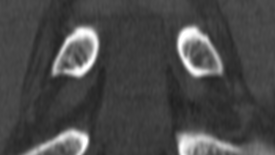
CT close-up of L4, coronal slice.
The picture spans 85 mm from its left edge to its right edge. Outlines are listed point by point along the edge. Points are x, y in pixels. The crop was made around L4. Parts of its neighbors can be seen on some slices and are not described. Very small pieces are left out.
Position of the right pedicle of L4: outline 76,24 92,25 99,32 101,45 97,61 88,76 81,80 53,77 53,60 64,38.
Position of the left pedicle of L4: outline 187,24 198,25 214,43 224,61 223,77 195,80 184,70 176,50 176,34.
Findings: Of L4, the slice shows both pedicles. On this slice the pedicles lie about 25 mm apart.